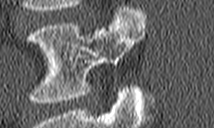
CT close-up of L5, sagittal slice.
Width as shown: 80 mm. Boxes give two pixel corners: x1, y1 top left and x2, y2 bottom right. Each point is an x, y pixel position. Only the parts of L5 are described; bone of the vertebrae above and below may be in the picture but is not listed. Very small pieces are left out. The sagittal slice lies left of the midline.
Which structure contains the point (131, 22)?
The left superior articular process of L5.
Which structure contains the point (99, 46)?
The left pedicle of L5.
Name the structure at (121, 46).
The left lamina and pars region of L5.
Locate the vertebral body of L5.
Box x1=29 y1=24 x2=91 y2=103.
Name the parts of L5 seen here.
The vertebral body, the left pedicle, the left superior articular process and the left lamina and pars region.